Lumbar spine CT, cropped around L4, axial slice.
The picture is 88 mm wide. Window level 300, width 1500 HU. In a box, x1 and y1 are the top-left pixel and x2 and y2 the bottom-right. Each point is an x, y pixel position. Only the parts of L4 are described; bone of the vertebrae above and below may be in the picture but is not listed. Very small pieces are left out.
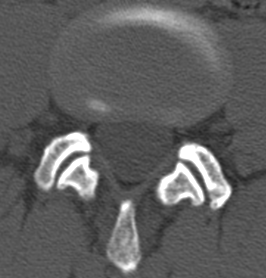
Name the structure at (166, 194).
The left lamina of L4.
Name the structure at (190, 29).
The vertebral body of L4.
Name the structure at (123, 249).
The spinous process of L4.
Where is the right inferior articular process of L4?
Box x1=56 y1=155 x2=92 y2=190.